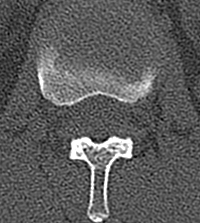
Lumbar spine CT, cropped around L1, axial slice.
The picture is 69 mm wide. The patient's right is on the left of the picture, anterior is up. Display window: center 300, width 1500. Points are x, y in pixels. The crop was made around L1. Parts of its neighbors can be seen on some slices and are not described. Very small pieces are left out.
The vertebral body of L1 is at (65, 82).
Right lamina of L1: (84, 149).
The left lamina of L1 is at (114, 148).
Position of the spinous process of L1: (98, 210).
Of L1, the slice shows the vertebral body, both laminae and the spinous process.